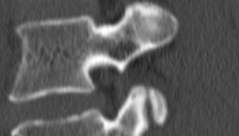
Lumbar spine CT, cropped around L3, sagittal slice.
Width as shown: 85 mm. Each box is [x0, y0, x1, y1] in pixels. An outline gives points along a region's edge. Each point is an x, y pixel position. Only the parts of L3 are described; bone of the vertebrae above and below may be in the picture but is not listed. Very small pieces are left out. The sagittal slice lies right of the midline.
- The slice cuts L3 through the vertebral body, the right pedicle, the right superior articular process, the right lamina and pars region and the right inferior articular process.
Position of the vertebral body of L3: box [7, 16, 97, 104].
Right pedicle of L3: box [93, 24, 117, 68].
The right superior articular process of L3 is at box [116, 0, 179, 48].
Right lamina and pars region of L3: outline 113,24 128,40 155,48 135,59 123,73 117,70 117,40.
The right inferior articular process of L3 is at box [143, 87, 168, 124].